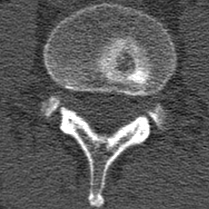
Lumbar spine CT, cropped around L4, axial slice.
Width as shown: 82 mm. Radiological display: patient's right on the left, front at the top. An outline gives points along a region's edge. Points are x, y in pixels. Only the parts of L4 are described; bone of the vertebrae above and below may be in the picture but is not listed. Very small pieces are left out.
Of L4, the slice shows the vertebral body, both laminae and the spinous process.
Vertebral body of L4: outline 101,1 143,9 169,27 179,62 158,95 73,92 46,75 42,47 50,29 70,12.
The right lamina of L4 is at outline 68,108 77,111 93,128 101,132 100,157 98,160 88,161 76,142 60,131 61,115.
Position of the left lamina of L4: outline 142,115 151,127 151,134 145,145 128,149 114,162 99,159 101,132 110,134.
The spinous process of L4 is at outline 98,159 113,161 104,191 104,206 100,208 90,207 87,199 89,192 88,161.